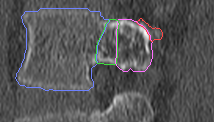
CT close-up of L4, sagittal slice, with colored outlines.
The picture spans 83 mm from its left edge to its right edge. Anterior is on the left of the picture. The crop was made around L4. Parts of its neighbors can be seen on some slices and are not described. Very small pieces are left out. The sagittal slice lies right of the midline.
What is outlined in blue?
The vertebral body of L4.
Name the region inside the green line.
The right pedicle of L4.
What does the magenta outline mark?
The right lamina and pars region of L4.
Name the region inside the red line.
The right superior articular process of L4.